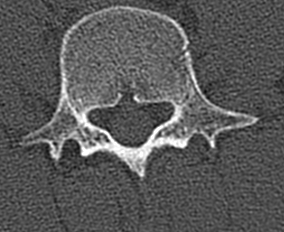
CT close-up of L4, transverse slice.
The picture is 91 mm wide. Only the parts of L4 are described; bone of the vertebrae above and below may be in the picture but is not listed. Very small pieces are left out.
Findings: Parts of L4 on this slice: the vertebral body, both pedicles, both transverse processes, both laminae with the pars regions and the spinous process. Widths on this slice: right pedicle about 11 mm, left pedicle about 12 mm.